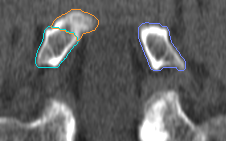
Lumbar spine CT, cropped around L4, coronal slice, with outlines drawn in.
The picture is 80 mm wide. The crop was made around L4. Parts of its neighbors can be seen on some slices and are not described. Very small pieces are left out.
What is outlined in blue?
The left pedicle of L4.
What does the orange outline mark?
The vertebral body of L4.
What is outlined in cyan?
The right pedicle of L4.